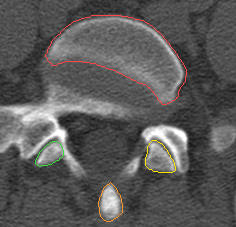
CT close-up of L5, transverse slice, with outlines drawn in.
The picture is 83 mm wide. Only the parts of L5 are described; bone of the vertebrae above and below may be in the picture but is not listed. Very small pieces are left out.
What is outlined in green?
The right inferior articular process of L5.
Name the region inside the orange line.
The spinous process of L5.
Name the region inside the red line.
The vertebral body of L5.
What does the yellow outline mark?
The left inferior articular process of L5.